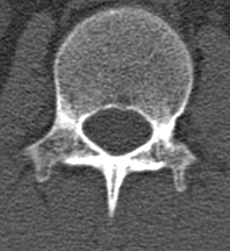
CT close-up of L2, transverse slice.
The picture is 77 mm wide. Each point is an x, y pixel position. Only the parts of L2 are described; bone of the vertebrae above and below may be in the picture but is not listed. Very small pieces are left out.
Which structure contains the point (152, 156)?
The left lamina and pars region of L2.
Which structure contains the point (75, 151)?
The right lamina and pars region of L2.
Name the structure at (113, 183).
The spinous process of L2.
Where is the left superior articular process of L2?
(177, 182).
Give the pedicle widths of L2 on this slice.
On this slice the right pedicle is about 10 mm wide and the left pedicle about 7 mm.